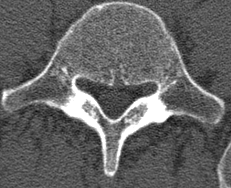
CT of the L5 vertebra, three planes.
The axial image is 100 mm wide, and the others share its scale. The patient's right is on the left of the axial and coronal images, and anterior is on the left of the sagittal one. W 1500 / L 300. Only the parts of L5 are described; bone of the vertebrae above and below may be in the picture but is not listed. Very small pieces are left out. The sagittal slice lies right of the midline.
Image 1, axial, parts of L5: the vertebral body, both pedicles, both transverse processes, both laminae with the pars regions and the spinous process.
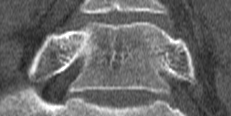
Image 2, coronal, parts of L5: the vertebral body, both pedicles and the right transverse process.
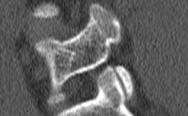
Image 3, sagittal, parts of L5: the vertebral body, the right pedicle, the right superior articular process, the right lamina and pars region and the right inferior articular process.
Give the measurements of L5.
Midline anteroposterior diameter of the bony canal: about 12 mm.